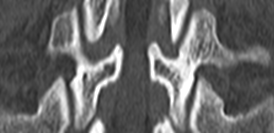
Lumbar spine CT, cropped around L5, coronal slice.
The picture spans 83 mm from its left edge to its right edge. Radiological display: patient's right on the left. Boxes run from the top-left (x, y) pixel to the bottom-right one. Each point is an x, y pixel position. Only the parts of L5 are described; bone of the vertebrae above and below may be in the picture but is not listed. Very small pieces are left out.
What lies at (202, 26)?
The left superior articular process of L5.
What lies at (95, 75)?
The right lamina and pars region of L5.
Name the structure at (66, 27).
The right superior articular process of L5.
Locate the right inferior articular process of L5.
Box (69, 86) to (99, 131).